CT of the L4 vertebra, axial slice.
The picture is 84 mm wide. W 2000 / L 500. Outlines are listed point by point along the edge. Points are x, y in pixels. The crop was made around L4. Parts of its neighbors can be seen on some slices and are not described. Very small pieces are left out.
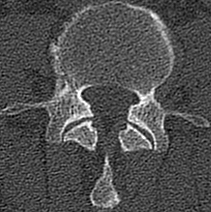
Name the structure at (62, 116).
The right superior articular process of L4.
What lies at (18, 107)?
The right transverse process of L4.
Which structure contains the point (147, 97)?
The left pedicle of L4.
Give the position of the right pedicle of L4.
Outline 57,82 83,87 85,89 82,96 85,102 54,100 52,96.
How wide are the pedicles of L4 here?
Widths on this slice: right pedicle about 11 mm, left pedicle about 8 mm.